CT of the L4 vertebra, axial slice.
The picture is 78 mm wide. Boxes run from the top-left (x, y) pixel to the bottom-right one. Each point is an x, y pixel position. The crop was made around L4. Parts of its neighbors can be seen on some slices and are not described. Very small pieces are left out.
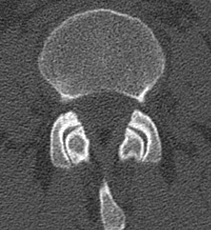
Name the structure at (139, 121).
The left superior articular process of L4.
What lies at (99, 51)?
The vertebral body of L4.
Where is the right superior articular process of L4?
Box (50, 110) to (82, 169).
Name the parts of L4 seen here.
The vertebral body and both superior articular processes.